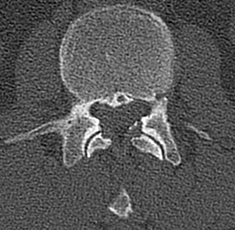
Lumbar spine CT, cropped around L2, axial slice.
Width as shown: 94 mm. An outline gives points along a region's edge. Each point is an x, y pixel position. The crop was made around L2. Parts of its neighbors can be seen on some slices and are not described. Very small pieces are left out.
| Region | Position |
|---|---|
| vertebral body of L2 | outline (116, 3) (152, 9) (167, 23) (177, 51) (174, 84) (165, 98) (147, 102) (120, 107) (76, 103) (59, 75) (61, 39) (83, 12) |
| right pedicle of L2 | outline (72, 102) (93, 105) (90, 113) (68, 115) |
| left pedicle of L2 | outline (158, 98) (167, 98) (167, 115) (151, 112) (151, 104) (147, 101) |
| right transverse process of L2 | outline (55, 119) (62, 119) (59, 133) (40, 136) (33, 140) (19, 143) (5, 143) (13, 136) |
| left transverse process of L2 | outline (188, 125) (191, 125) (198, 129) (200, 129) (206, 132) (210, 136) (211, 140) (207, 140) (195, 134) (190, 129) (188, 128) |
| right superior articular process of L2 | outline (89, 115) (101, 120) (102, 131) (95, 134) (88, 141) (85, 148) (85, 156) (77, 164) (67, 168) (62, 164) (62, 149) (67, 135) (78, 121) |
| left superior articular process of L2 | outline (150, 112) (157, 113) (166, 124) (175, 146) (182, 155) (183, 161) (181, 165) (173, 166) (161, 160) (163, 156) (161, 146) (141, 131) (140, 119) |
| right lamina and pars region of L2 | outline (86, 113) (91, 114) (84, 117) (70, 130) (62, 149) (62, 140) (59, 135) (62, 119) (68, 115) |
| left lamina and pars region of L2 | outline (157, 114) (167, 115) (168, 116) (168, 120) (172, 124) (172, 131) (178, 148) (175, 147) (173, 143) (172, 138) (166, 125) |
Of L2, the slice shows the vertebral body, both pedicles, both transverse processes, both superior articular processes and both laminae with the pars regions. Width of the left pedicle on this slice: about 6 mm.